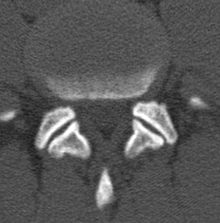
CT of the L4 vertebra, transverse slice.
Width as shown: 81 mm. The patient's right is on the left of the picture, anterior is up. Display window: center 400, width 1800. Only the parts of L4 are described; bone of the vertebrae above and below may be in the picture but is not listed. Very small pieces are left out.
Of L4, the slice shows both laminae, both inferior articular processes and the spinous process.